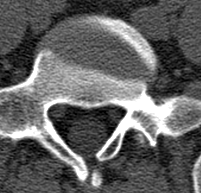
Lumbar spine CT, cropped around L5, 5 axial slices.
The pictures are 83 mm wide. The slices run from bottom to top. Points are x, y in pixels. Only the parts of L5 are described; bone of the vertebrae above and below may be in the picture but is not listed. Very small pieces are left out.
Image 1, axial, parts of L5: vertebral body of L5 at (123, 30); left inferior articular process of L5 at (140, 139); spinous process of L5 at (96, 178).
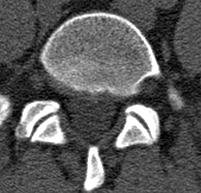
Image 2, axial, parts of L5: vertebral body of L5 at (94, 52); left pedicle of L5 at (159, 77); left transverse process of L5 at (181, 101); right lamina of L5 at (62, 139); left lamina and pars region of L5 at (120, 142); right inferior articular process of L5 at (46, 133); left inferior articular process of L5 at (135, 133); spinous process of L5 at (94, 176).
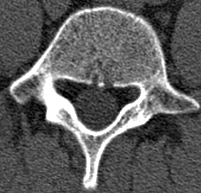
Image 3, axial, parts of L5: vertebral body of L5 at (100, 45); right pedicle of L5 at (35, 76); left pedicle of L5 at (159, 86); right transverse process of L5 at (18, 88); left transverse process of L5 at (180, 102); right lamina and pars region of L5 at (59, 111); left lamina and pars region of L5 at (135, 114); spinous process of L5 at (93, 156).
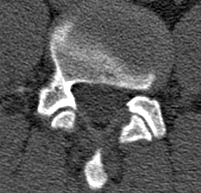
Image 4, axial, parts of L5: vertebral body of L5 at (80, 64); right pedicle of L5 at (58, 81); right transverse process of L5 at (20, 89); right superior articular process of L5 at (52, 104); left superior articular process of L5 at (150, 109); right lamina and pars region of L5 at (43, 92).
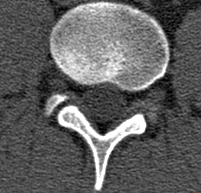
Image 5, axial, parts of L5: right superior articular process of L5 at (53, 101).
Midline anteroposterior diameter of the bony canal: about 16 mm. The vertebral body measures about 55 mm across at its waist and 33 mm from front to back.